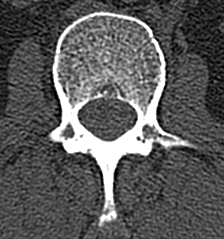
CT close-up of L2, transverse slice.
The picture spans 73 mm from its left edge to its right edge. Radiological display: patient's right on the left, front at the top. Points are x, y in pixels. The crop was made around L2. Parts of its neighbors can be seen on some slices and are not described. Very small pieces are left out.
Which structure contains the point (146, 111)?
The left pedicle of L2.
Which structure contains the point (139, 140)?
The left lamina and pars region of L2.
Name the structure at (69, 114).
The right pedicle of L2.
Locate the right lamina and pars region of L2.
(75, 139).
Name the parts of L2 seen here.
The vertebral body, both pedicles, both laminae with the pars regions and the spinous process.